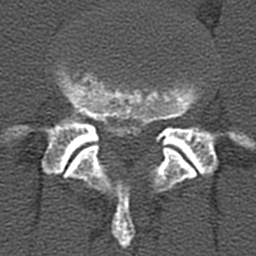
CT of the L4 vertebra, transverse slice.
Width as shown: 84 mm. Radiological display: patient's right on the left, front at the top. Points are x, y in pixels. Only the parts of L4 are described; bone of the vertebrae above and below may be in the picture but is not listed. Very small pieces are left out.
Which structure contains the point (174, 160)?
The left inferior articular process of L4.
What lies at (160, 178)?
The left lamina of L4.
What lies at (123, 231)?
The spinous process of L4.
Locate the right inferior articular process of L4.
(79, 165).